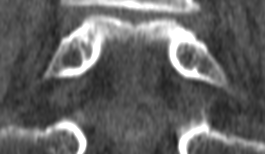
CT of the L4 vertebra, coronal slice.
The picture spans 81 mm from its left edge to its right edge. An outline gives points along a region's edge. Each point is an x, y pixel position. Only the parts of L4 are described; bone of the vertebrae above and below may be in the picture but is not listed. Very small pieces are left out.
The slice cuts L4 through the vertebral body and both pedicles. On this slice the right pedicle is about 13 mm wide and the left pedicle about 13 mm. On this slice the pedicles lie about 22 mm apart.
The vertebral body of L4 is at outline (90, 15) (113, 15) (133, 21) (176, 18) (184, 28) (167, 44) (107, 43) (104, 46) (96, 33) (80, 26).
The right pedicle of L4 is at outline (79, 25) (100, 37) (104, 45) (100, 60) (81, 77) (68, 77) (64, 81) (45, 79) (44, 70) (61, 38).
The left pedicle of L4 is at outline (184, 27) (205, 42) (224, 68) (228, 77) (225, 87) (186, 80) (171, 66) (166, 44).